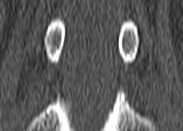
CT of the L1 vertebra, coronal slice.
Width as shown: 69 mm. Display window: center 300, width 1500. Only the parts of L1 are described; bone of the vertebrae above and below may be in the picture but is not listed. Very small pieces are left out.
Parts of L1 on this slice: both pedicles. Widths on this slice: right pedicle about 8 mm, left pedicle about 8 mm.